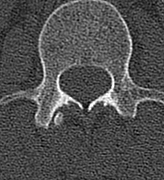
Lumbar spine CT, cropped around L1, 5 transverse slices.
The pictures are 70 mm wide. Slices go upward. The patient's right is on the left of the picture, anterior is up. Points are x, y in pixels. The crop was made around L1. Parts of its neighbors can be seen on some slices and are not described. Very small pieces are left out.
Image 1, axial, parts of L1: right inferior articular process of L1 at (58, 118).
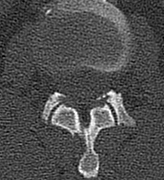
Image 2, axial, parts of L1: right lamina of L1 at (68, 119); left lamina of L1 at (98, 121); right inferior articular process of L1 at (55, 114); left inferior articular process of L1 at (107, 110); spinous process of L1 at (89, 162).
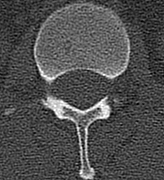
Image 3, axial, parts of L1: vertebral body of L1 at (82, 36); right lamina of L1 at (63, 111); left lamina of L1 at (101, 110); spinous process of L1 at (86, 172).
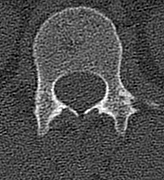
Image 4, axial, parts of L1: vertebral body of L1 at (75, 39); right pedicle of L1 at (44, 89); left pedicle of L1 at (114, 85); right superior articular process of L1 at (43, 121); left superior articular process of L1 at (120, 123); right lamina and pars region of L1 at (41, 104); left lamina and pars region of L1 at (123, 103).
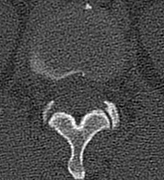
Image 5, axial, parts of L1: right superior articular process of L1 at (51, 104); left superior articular process of L1 at (111, 109).
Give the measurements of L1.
Summary: On image 4 the right pedicle is about 8 mm wide and the left pedicle about 7 mm. The interpedicular distance on image 4 is about 21 mm. Midline anteroposterior diameter of the bony canal: about 17 mm. The body is about 38 mm wide and 27 mm deep at mid-height.